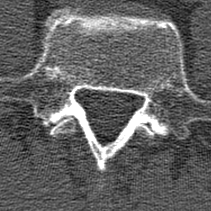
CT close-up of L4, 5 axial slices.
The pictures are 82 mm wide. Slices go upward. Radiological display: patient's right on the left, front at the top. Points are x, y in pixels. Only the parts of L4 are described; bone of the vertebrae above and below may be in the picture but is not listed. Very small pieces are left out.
Image 1, axial, parts of L4: right inferior articular process of L4 at (60, 128).
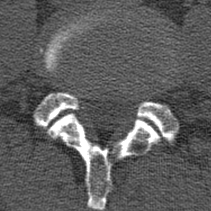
Image 2, axial, parts of L4: vertebral body of L4 at (76, 28); right lamina of L4 at (90, 152); left lamina of L4 at (128, 146); right inferior articular process of L4 at (64, 127); left inferior articular process of L4 at (146, 135); spinous process of L4 at (98, 180).
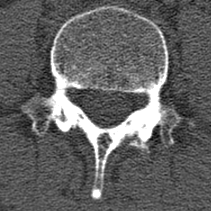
Image 3, axial, parts of L4: vertebral body of L4 at (112, 49); right pedicle of L4 at (60, 94); left pedicle of L4 at (155, 101); right transverse process of L4 at (26, 108); left transverse process of L4 at (183, 120); right lamina and pars region of L4 at (65, 117); left lamina and pars region of L4 at (141, 123); spinous process of L4 at (98, 184).
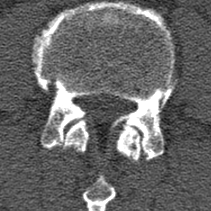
Image 4, axial, parts of L4: vertebral body of L4 at (121, 49); right pedicle of L4 at (62, 95); left pedicle of L4 at (156, 101); right superior articular process of L4 at (52, 133); left superior articular process of L4 at (153, 143); left lamina and pars region of L4 at (156, 115).
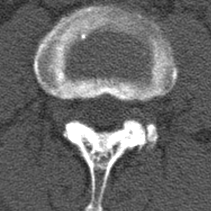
Image 5, axial, parts of L4: left superior articular process of L4 at (152, 131).
On image 3 the right pedicle is about 6 mm wide and the left pedicle about 6 mm. The interpedicular distance on image 3 is about 29 mm. The bony canal measures about 13 mm from front to back in the midline. The body is about 47 mm wide and 34 mm deep at mid-height.